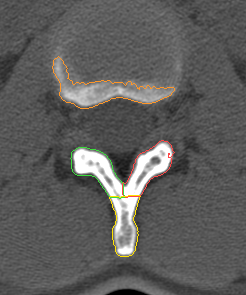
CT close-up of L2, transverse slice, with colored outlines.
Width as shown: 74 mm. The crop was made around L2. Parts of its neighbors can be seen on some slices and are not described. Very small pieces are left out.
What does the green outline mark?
The right lamina of L2.
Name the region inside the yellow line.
The spinous process of L2.
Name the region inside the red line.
The left lamina of L2.
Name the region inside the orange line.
The vertebral body of L2.